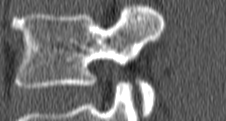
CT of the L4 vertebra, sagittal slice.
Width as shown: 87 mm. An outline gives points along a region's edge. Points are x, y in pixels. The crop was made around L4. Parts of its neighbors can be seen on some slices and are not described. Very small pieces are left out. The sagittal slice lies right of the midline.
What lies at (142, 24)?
The right superior articular process of L4.
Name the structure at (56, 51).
The vertebral body of L4.
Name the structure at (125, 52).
The right lamina and pars region of L4.
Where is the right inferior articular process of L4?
Outline 138,81 150,83 156,91 156,103 152,114 145,118 141,111.
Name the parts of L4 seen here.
The vertebral body, the right pedicle, the right superior articular process, the right lamina and pars region and the right inferior articular process.